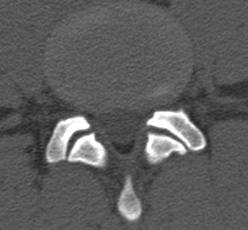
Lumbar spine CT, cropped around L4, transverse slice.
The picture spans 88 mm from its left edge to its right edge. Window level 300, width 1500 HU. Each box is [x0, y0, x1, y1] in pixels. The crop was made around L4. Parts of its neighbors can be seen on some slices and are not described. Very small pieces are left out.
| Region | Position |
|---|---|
| right lamina of L4 | box [83, 137, 108, 168] |
| left lamina of L4 | box [144, 137, 166, 165] |
| right inferior articular process of L4 | box [68, 132, 96, 163] |
| left inferior articular process of L4 | box [148, 132, 188, 158] |
| spinous process of L4 | box [117, 178, 143, 222] |
Parts of L4 on this slice: both laminae, both inferior articular processes and the spinous process.